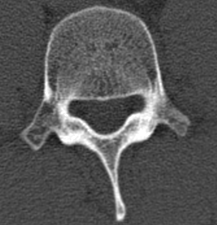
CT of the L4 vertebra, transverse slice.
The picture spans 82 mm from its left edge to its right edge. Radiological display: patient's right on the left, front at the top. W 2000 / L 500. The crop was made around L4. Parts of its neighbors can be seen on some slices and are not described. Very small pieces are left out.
Findings: The slice cuts L4 through the vertebral body, both pedicles, both transverse processes, both laminae with the pars regions and the spinous process. Widths on this slice: right pedicle about 11 mm, left pedicle about 9 mm. The interpedicular distance on this slice is about 27 mm.